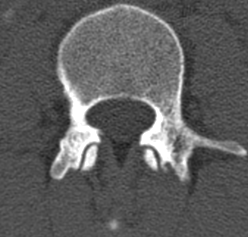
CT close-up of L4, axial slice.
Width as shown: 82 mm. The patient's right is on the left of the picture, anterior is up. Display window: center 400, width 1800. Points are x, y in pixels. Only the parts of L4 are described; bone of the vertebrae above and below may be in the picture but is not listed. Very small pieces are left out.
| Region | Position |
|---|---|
| vertebral body of L4 | (123, 51) |
| right pedicle of L4 | (77, 112) |
| left pedicle of L4 | (170, 114) |
| left transverse process of L4 | (232, 147) |
| right superior articular process of L4 | (69, 157) |
| left superior articular process of L4 | (172, 157) |
| right lamina and pars region of L4 | (94, 133) |
| left lamina and pars region of L4 | (182, 137) |
The slice cuts L4 through the vertebral body, both pedicles, the left transverse process, both superior articular processes and both laminae with the pars regions. On this slice the right pedicle is about 6 mm wide and the left pedicle about 9 mm.